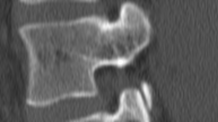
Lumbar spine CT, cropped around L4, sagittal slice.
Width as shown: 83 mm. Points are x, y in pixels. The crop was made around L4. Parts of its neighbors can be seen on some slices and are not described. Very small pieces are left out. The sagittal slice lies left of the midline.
Position of the vertebral body of L4: (60, 66).
The left pedicle of L4 is at (102, 39).
The left superior articular process of L4 is at (134, 18).
Left lamina and pars region of L4: (128, 46).
The left inferior articular process of L4 is at (148, 96).
Parts of L4 on this slice: the vertebral body, the left pedicle, the left superior articular process, the left lamina and pars region and the left inferior articular process.